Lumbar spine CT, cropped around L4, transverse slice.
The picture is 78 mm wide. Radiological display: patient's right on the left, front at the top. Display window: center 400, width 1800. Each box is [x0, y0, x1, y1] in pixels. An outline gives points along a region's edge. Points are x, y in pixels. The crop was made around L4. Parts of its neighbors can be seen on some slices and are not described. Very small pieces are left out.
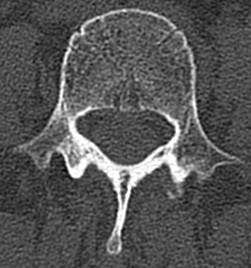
Findings: Of L4, the slice shows the vertebral body, both pedicles, both transverse processes, both laminae with the pars regions and the spinous process. On this slice the right pedicle is about 8 mm wide and the left pedicle about 9 mm. The interpedicular distance on this slice is about 28 mm.
Position of the vertebral body of L4: box [57, 8, 197, 117].
The right pedicle of L4 is at box [40, 103, 93, 143].
Position of the left pedicle of L4: box [161, 102, 211, 147].
Right transverse process of L4: box [14, 137, 41, 157].
Position of the left transverse process of L4: box [208, 142, 244, 170].
Position of the right lamina and pars region of L4: outline 44,140 97,144 114,161 125,165 122,197 117,199 110,181 94,166 89,167 81,180 70,177 63,159 57,155 54,157 49,168 38,168 33,157 39,152 41,142.
Left lamina and pars region of L4: box [122, 146, 213, 198].
Spinous process of L4: box [105, 196, 129, 255].